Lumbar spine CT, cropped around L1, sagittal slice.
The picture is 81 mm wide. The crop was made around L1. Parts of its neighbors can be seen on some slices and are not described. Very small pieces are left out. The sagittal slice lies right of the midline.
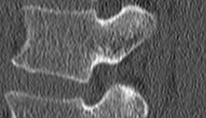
Of L1, the slice shows the vertebral body, the right pedicle, the right superior articular process and the right lamina and pars region.